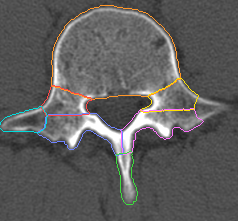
CT of the L4 vertebra, axial slice, with regions outlined in color.
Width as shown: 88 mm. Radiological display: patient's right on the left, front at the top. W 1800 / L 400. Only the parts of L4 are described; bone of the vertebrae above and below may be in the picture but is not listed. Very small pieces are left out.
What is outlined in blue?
The right lamina and pars region of L4.
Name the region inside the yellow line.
The left pedicle of L4.
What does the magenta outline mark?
The left lamina and pars region of L4.
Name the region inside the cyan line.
The right transverse process of L4.
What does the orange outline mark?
The vertebral body of L4.
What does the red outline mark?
The right pedicle of L4.
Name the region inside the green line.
The spinous process of L4.